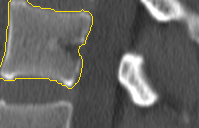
CT of the L3 vertebra, sagittal slice, with outlines drawn in.
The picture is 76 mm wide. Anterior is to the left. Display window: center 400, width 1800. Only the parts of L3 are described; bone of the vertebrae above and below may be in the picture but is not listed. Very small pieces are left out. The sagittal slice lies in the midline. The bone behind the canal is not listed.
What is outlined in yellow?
The vertebral body of L3.